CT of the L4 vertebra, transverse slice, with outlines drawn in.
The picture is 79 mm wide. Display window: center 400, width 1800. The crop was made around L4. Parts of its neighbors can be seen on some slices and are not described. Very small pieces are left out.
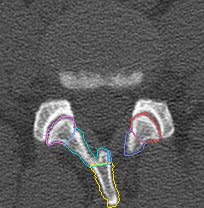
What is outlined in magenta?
The right inferior articular process of L4.
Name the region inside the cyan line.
The right lamina of L4.
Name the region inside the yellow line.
The spinous process of L4.
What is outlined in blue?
The left lamina of L4.
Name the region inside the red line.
The left inferior articular process of L4.